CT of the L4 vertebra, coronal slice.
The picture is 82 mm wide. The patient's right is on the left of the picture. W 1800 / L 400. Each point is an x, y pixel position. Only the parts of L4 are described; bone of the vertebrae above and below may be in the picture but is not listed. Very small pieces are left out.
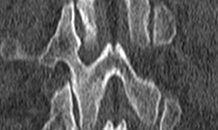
Findings: Of L4, the slice shows the right transverse process, both superior articular processes, both laminae with the pars regions and both inferior articular processes.
Right transverse process of L4: (12, 48).
Position of the right superior articular process of L4: (67, 31).
The left superior articular process of L4 is at (164, 30).
The right lamina and pars region of L4 is at (93, 78).
Position of the left lamina and pars region of L4: (137, 88).
Right inferior articular process of L4: (88, 116).
Position of the left inferior articular process of L4: (147, 112).